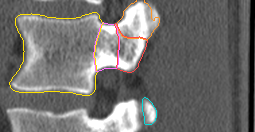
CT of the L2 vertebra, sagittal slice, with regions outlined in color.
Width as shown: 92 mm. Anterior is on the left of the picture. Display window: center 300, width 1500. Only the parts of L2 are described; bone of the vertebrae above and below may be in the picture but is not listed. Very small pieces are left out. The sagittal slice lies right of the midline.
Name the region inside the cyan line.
The right inferior articular process of L2.
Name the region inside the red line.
The right lamina and pars region of L2.
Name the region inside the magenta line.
The right pedicle of L2.
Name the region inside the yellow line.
The vertebral body of L2.
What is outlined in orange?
The right superior articular process of L2.